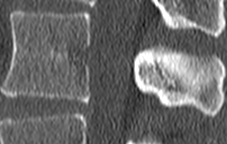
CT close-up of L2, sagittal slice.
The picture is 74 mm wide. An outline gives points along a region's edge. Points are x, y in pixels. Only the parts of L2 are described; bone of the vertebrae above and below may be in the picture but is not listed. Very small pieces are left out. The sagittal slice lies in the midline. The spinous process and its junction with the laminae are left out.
Parts of L2 on this slice: the vertebral body. The body is about 28 mm high at the front, 26 mm centrally and 30 mm at the back. Midline anteroposterior diameter of the bony canal: about 15 mm.
Position of the vertebral body of L2: outline 13,11 24,11 39,19 90,11 93,27 87,60 91,100 87,104 70,97 13,98 1,94 12,51 10,14.